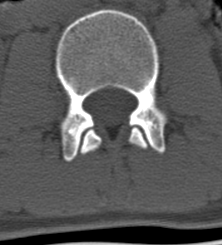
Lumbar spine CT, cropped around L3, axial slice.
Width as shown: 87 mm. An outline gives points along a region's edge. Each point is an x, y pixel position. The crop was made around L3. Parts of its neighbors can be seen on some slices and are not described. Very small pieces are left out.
Position of the vertebral body of L3: outline (101, 9) (128, 12) (147, 25) (160, 56) (155, 87) (133, 95) (106, 90) (89, 97) (62, 88) (55, 71) (60, 36) (78, 17).
Position of the right pedicle of L3: outline (67, 93) (87, 96) (83, 107) (68, 109).
Position of the left pedicle of L3: outline (150, 87) (155, 87) (156, 106) (138, 105) (133, 93).
Right superior articular process of L3: outline (81, 110) (86, 110) (91, 114) (94, 126) (87, 130) (81, 138) (80, 149) (76, 158) (71, 162) (65, 162) (62, 158) (61, 149) (62, 129) (65, 122).
Left superior articular process of L3: outline (137, 106) (150, 109) (164, 123) (165, 153) (150, 148) (143, 130) (129, 124) (130, 114).
Right lamina and pars region of L3: outline (81, 107) (83, 107) (85, 110) (82, 110) (78, 112) (70, 120) (68, 120) (65, 123) (65, 125) (61, 131) (61, 128) (59, 125) (61, 123) (62, 121) (62, 119) (66, 115) (66, 113) (68, 109) (73, 109) (74, 108) (80, 108).
Position of the left lamina and pars region of L3: outline (137, 105) (153, 105) (154, 106) (156, 106) (158, 108) (160, 108) (161, 110) (162, 111) (164, 111) (166, 114) (166, 116) (167, 117) (167, 121) (166, 122) (166, 124) (164, 125) (164, 124) (153, 113) (152, 113) (152, 112) (149, 109) (144, 108) (141, 106).
- The slice cuts L3 through the vertebral body, both pedicles, both superior articular processes and both laminae with the pars regions.
- On this slice the left pedicle is about 7 mm wide.